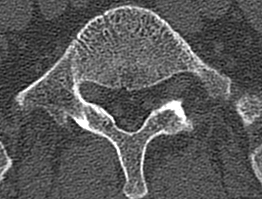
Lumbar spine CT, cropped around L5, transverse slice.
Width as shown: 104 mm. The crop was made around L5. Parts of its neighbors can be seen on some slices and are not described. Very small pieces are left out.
Parts of L5 on this slice: the vertebral body, both pedicles, both transverse processes, both laminae with the pars regions and the spinous process.